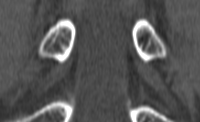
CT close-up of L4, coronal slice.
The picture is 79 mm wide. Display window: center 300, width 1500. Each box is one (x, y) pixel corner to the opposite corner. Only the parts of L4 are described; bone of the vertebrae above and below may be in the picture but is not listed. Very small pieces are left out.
Findings: Parts of L4 on this slice: both pedicles. Widths on this slice: right pedicle about 13 mm, left pedicle about 12 mm. On this slice the pedicles lie about 24 mm apart.
Right pedicle of L4: box (38, 19) to (76, 63).
The left pedicle of L4 is at box (131, 19) to (167, 63).